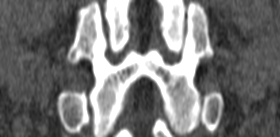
Lumbar spine CT, cropped around L4, coronal slice.
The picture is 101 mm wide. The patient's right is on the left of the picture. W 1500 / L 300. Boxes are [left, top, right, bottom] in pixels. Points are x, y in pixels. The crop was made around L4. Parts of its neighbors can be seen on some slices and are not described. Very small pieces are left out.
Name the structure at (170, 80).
The left lamina and pars region of L4.
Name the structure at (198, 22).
The left superior articular process of L4.
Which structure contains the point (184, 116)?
The left inferior articular process of L4.
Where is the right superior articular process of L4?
Box [74, 2, 107, 52].
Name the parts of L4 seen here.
Both superior articular processes, both laminae with the pars regions and both inferior articular processes.